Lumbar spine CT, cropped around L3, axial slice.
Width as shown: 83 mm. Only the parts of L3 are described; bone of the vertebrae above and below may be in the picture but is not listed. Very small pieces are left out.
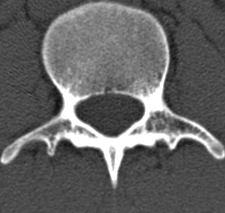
Findings: Parts of L3 on this slice: the vertebral body, both pedicles, both transverse processes, both laminae with the pars regions and the spinous process. On this slice the right pedicle is about 5 mm wide and the left pedicle about 8 mm. The interpedicular distance on this slice is about 24 mm.